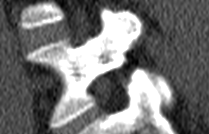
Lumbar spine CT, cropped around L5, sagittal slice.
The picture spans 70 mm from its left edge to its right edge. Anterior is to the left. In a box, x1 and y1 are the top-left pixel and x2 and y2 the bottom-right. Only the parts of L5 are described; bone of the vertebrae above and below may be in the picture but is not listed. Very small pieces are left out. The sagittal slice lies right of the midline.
Parts of L5 on this slice: the vertebral body, the right pedicle, the right superior articular process, the right lamina and pars region and the right inferior articular process.
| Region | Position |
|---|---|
| vertebral body of L5 | box x1=23 y1=38 x2=100 y2=130 |
| right pedicle of L5 | box x1=85 y1=34 x2=104 y2=83 |
| right superior articular process of L5 | box x1=97 y1=9 x2=144 y2=45 |
| right lamina and pars region of L5 | box x1=102 y1=38 x2=133 y2=73 |
| right inferior articular process of L5 | box x1=154 y1=76 x2=173 y2=104 |